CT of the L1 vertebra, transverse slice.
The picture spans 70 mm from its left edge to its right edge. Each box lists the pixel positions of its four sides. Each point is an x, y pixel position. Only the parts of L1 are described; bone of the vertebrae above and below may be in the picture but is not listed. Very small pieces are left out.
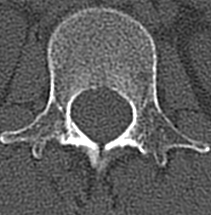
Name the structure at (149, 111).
The left pedicle of L1.
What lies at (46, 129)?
The right lamina and pars region of L1.
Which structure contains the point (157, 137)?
The left lamina and pars region of L1.
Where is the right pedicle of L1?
Box left=38, top=95, right=74, bottom=116.
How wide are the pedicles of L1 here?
On this slice the right pedicle is about 8 mm wide and the left pedicle about 10 mm.